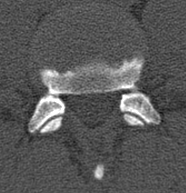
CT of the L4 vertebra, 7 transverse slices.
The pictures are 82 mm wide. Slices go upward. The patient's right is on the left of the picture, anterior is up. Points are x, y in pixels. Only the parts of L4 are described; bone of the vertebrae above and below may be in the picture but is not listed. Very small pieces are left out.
Image 1, axial, parts of L4: right inferior articular process of L4 at (54, 124); left inferior articular process of L4 at (128, 118); spinous process of L4 at (99, 171).
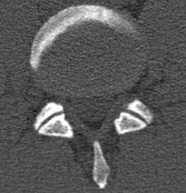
Image 2, axial, parts of L4: vertebral body of L4 at (64, 20); right lamina of L4 at (67, 133); left lamina of L4 at (118, 127); right inferior articular process of L4 at (54, 126); left inferior articular process of L4 at (131, 122); spinous process of L4 at (100, 170).
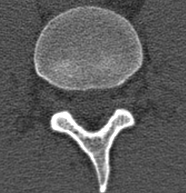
Image 3, axial, parts of L4: vertebral body of L4 at (84, 48); right lamina of L4 at (63, 121); left lamina of L4 at (122, 118); spinous process of L4 at (98, 152).
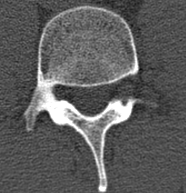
Image 4, axial, parts of L4: vertebral body of L4 at (86, 46); right pedicle of L4 at (43, 91); right lamina and pars region of L4 at (62, 112); left lamina of L4 at (115, 112); spinous process of L4 at (96, 145).
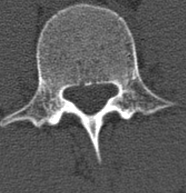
Image 5, axial, parts of L4: vertebral body of L4 at (84, 44); right pedicle of L4 at (45, 91); left pedicle of L4 at (134, 87); right transverse process of L4 at (23, 114); left transverse process of L4 at (157, 103); right lamina and pars region of L4 at (43, 112); left lamina and pars region of L4 at (126, 107); spinous process of L4 at (94, 137).
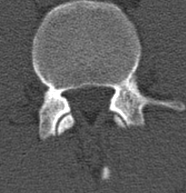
Image 6, axial, parts of L4: vertebral body of L4 at (82, 43); right pedicle of L4 at (50, 93); left pedicle of L4 at (129, 88); left transverse process of L4 at (176, 105); right superior articular process of L4 at (53, 113); left superior articular process of L4 at (121, 108); right lamina and pars region of L4 at (45, 103); left lamina and pars region of L4 at (137, 104).
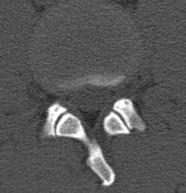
Image 7, axial, parts of L4: vertebral body of L4 at (99, 79); right superior articular process of L4 at (54, 111); left superior articular process of L4 at (124, 107).
Widths on image 5: right pedicle about 12 mm, left pedicle about 12 mm. The interpedicular distance on image 5 is about 23 mm. The bony canal measures about 12 mm from front to back in the midline. The body is about 45 mm wide and 36 mm deep at mid-height.